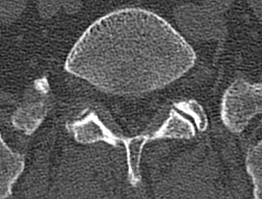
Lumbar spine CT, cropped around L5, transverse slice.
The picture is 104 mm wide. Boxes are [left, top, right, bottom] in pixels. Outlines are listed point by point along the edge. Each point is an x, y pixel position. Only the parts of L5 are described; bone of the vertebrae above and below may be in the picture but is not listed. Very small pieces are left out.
The slice cuts L5 through the vertebral body, both laminae, both inferior articular processes and the spinous process.
{"vertebral body of L5": "box [62, 8, 197, 99]", "right lamina of L5": "box [73, 113, 132, 147]", "left lamina of L5": "outline 168,117 190,136 188,139 154,139 147,147 132,147 131,136 141,136 156,131", "right inferior articular process of L5": "outline 91,112 92,115 88,122 79,128 75,133 68,131 64,127 64,124 70,123 74,119 80,119", "left inferior articular process of L5": "box [169, 108, 195, 136]", "spinous process of L5": "box [120, 147, 147, 186]"}